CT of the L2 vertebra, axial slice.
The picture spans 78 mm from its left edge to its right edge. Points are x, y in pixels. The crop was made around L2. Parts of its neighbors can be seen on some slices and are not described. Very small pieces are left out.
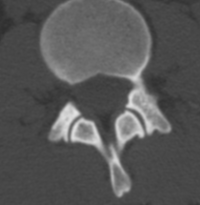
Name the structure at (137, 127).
The left inferior articular process of L2.
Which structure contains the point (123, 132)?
The left lamina of L2.
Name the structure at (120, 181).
The spinous process of L2.
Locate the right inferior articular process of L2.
(77, 125).
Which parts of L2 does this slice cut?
Both laminae, both inferior articular processes and the spinous process.